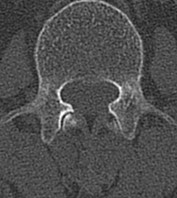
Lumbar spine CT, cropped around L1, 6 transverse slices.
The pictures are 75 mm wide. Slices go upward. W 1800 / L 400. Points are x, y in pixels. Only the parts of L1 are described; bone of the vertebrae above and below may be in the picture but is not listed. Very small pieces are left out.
Image 1, axial, parts of L1: right inferior articular process of L1 at (69, 121).
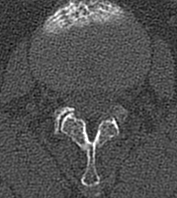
Image 2, axial, parts of L1: right lamina of L1 at (77, 132); left lamina of L1 at (106, 130); right inferior articular process of L1 at (68, 120); spinous process of L1 at (91, 179).
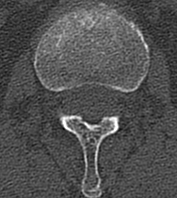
Image 3, axial, parts of L1: vertebral body of L1 at (90, 44); right lamina of L1 at (74, 123); left lamina of L1 at (108, 125); spinous process of L1 at (90, 185).
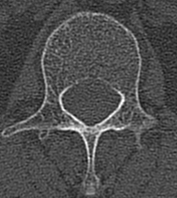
Image 4, axial, parts of L1: vertebral body of L1 at (87, 46); right pedicle of L1 at (49, 101); left pedicle of L1 at (129, 101); right transverse process of L1 at (27, 124); left transverse process of L1 at (152, 122); right lamina and pars region of L1 at (47, 120); left lamina and pars region of L1 at (118, 120); spinous process of L1 at (91, 180).
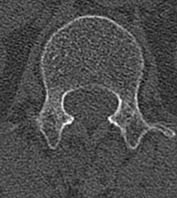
Image 5, axial, parts of L1: vertebral body of L1 at (90, 51); right pedicle of L1 at (49, 102); left pedicle of L1 at (132, 103); left transverse process of L1 at (149, 126); right superior articular process of L1 at (53, 136); left superior articular process of L1 at (131, 138); right lamina and pars region of L1 at (46, 118); left lamina and pars region of L1 at (136, 117).
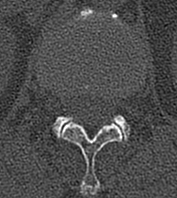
Image 6, axial, parts of L1: vertebral body of L1 at (88, 13); right superior articular process of L1 at (59, 126); left superior articular process of L1 at (123, 128).
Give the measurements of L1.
Summary: Widths on image 4: right pedicle about 8 mm, left pedicle about 8 mm. The interpedicular distance on image 4 is about 24 mm. Midline anteroposterior diameter of the bony canal: about 17 mm. The body is about 44 mm wide and 29 mm deep at mid-height.